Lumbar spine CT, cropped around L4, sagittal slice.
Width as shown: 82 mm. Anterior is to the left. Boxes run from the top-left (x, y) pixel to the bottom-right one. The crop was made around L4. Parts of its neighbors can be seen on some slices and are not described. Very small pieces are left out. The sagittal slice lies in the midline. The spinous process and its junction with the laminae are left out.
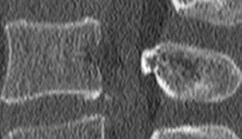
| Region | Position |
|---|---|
| vertebral body of L4 | box (0, 17) to (109, 105) |
Parts of L4 on this slice: the vertebral body. Body height: about 29 mm anterior, 26 mm central, 28 mm posterior. The bony canal measures about 13 mm from front to back in the midline.